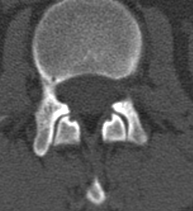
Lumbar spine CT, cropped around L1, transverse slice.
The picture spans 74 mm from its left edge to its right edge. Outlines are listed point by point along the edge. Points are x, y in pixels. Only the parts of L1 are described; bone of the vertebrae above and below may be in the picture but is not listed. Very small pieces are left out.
Findings: Parts of L1 on this slice: both laminae, both inferior articular processes and the spinous process.
The right lamina of L1 is at outline (72, 121) (78, 121) (80, 124) (82, 131) (80, 143) (78, 145) (62, 145) (71, 128).
Left lamina of L1: outline (109, 119) (121, 142) (104, 143) (102, 140) (101, 124).
The right inferior articular process of L1 is at outline (64, 116) (70, 117) (72, 121) (71, 129) (63, 144) (54, 146) (53, 138) (56, 134) (58, 121).
Left inferior articular process of L1: outline (113, 113) (120, 115) (125, 121) (129, 138) (126, 142) (118, 138) (109, 122) (110, 115).
Spinous process of L1: outline (95, 176) (107, 193) (107, 200) (102, 205) (94, 205) (84, 197).